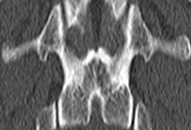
CT close-up of L1, coronal slice.
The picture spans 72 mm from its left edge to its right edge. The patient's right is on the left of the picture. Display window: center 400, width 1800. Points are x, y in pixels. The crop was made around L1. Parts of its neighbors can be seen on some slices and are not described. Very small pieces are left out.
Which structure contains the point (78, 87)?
The right lamina and pars region of L1.
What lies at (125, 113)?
The left inferior articular process of L1.
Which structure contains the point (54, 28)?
The right superior articular process of L1.
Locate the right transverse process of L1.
(8, 53).
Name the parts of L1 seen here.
Both transverse processes, both superior articular processes, both laminae with the pars regions and both inferior articular processes.